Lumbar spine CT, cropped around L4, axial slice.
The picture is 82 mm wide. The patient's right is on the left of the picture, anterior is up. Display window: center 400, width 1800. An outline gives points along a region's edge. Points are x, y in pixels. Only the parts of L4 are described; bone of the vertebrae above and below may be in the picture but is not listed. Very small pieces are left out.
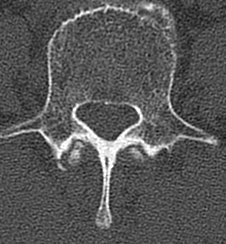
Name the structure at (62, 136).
The right lamina and pars region of L4.
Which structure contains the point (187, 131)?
The left transverse process of L4.
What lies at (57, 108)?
The right pedicle of L4.
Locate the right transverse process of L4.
Outline 37,113 43,116 44,121 39,133 26,133 7,139 0,138 3,129 30,119.
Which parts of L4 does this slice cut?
The vertebral body, both pedicles, both transverse processes, both laminae with the pars regions and the spinous process.
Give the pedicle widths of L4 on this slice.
Widths on this slice: right pedicle about 12 mm, left pedicle about 14 mm.